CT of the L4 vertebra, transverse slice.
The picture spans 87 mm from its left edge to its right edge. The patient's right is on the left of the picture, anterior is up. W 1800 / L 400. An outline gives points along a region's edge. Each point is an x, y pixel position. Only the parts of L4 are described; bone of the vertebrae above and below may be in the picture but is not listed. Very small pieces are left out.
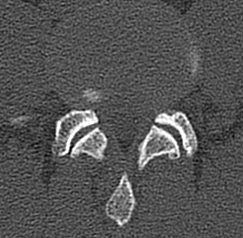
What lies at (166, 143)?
The left inferior articular process of L4.
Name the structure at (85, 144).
The right inferior articular process of L4.
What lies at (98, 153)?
The right lamina of L4.
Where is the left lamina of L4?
Outline (148, 134) (160, 155) (139, 171) (137, 168) (137, 149).
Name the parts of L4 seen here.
Both laminae, both inferior articular processes and the spinous process.